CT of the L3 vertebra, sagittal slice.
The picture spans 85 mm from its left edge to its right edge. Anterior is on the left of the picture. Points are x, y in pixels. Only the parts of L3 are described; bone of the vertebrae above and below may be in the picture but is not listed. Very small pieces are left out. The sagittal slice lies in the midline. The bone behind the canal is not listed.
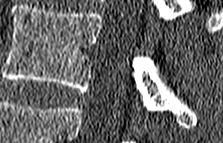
- Of L3, the slice shows the vertebral body.
- The body is about 30 mm high at the front, 28 mm centrally and 32 mm at the back.
The vertebral body of L3 is at (51, 46).